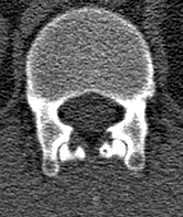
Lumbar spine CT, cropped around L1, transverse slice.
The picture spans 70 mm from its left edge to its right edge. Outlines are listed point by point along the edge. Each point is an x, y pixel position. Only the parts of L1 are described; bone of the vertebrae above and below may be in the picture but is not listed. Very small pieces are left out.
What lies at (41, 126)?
The right lamina and pars region of L1.
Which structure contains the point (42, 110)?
The right pedicle of L1.
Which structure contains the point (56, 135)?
The right superior articular process of L1.
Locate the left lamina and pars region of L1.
Outline 124,117 136,117 138,119 146,120 148,125 146,139 138,126 127,120 123,120.
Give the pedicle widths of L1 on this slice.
Widths on this slice: right pedicle about 9 mm, left pedicle about 8 mm.